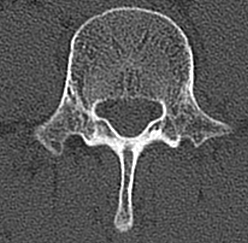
CT close-up of L4, axial slice.
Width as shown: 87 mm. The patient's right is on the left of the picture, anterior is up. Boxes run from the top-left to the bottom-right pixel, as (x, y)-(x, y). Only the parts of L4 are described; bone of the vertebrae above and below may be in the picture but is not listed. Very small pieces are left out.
Of L4, the slice shows the vertebral body, both pedicles, both transverse processes, both laminae with the pars regions and the spinous process. On this slice the right pedicle is about 13 mm wide and the left pedicle about 13 mm. On this slice the pedicles lie about 22 mm apart.
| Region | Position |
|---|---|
| vertebral body of L4 | box (62, 5)-(195, 106) |
| right pedicle of L4 | box (53, 95)-(105, 120) |
| left pedicle of L4 | box (156, 98)-(201, 120) |
| right transverse process of L4 | box (34, 115)-(54, 143) |
| left transverse process of L4 | box (196, 110)-(233, 140) |
| right lamina and pars region of L4 | box (42, 118)-(129, 160) |
| left lamina and pars region of L4 | box (128, 119)-(206, 160) |
| spinous process of L4 | box (113, 158)-(137, 233) |